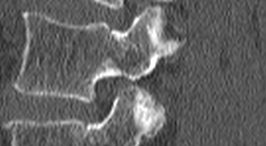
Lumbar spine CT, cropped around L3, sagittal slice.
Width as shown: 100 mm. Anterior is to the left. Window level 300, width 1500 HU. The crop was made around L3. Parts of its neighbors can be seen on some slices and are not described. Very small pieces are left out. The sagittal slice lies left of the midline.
Parts of L3 on this slice: the vertebral body, the left pedicle, the left superior articular process and the left lamina and pars region.